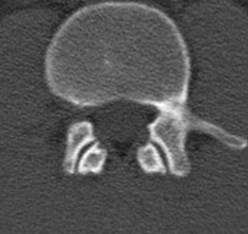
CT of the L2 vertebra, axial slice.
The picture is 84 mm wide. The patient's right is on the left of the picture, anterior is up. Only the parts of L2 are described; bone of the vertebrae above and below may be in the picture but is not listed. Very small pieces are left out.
The slice cuts L2 through the vertebral body, the left pedicle, the left transverse process, both superior articular processes and the left lamina and pars region. On this slice the left pedicle is about 11 mm wide.